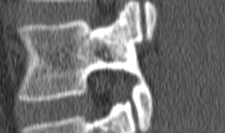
CT close-up of L4, sagittal slice.
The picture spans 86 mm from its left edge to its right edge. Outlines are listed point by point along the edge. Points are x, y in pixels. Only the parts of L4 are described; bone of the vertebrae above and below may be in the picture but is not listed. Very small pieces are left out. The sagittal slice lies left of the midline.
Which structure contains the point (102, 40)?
The left pedicle of L4.
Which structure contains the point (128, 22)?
The left superior articular process of L4.
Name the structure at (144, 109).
The left inferior articular process of L4.
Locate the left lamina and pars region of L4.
Outline (113, 28) (131, 41) (141, 41) (137, 47) (139, 63) (153, 93) (154, 103) (146, 98) (131, 96) (130, 87) (135, 79) (123, 70) (114, 70) (115, 37).
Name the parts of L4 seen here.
The vertebral body, the left pedicle, the left superior articular process, the left lamina and pars region and the left inferior articular process.